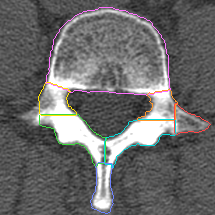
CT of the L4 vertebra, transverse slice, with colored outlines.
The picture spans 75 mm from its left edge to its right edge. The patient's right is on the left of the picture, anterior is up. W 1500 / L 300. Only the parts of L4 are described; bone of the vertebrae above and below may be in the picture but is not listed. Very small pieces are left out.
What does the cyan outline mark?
The left lamina and pars region of L4.
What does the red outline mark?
The left transverse process of L4.
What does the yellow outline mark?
The right pedicle of L4.
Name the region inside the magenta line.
The vertebral body of L4.
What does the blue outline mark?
The spinous process of L4.
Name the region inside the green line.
The right lamina and pars region of L4.
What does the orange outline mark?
The left pedicle of L4.